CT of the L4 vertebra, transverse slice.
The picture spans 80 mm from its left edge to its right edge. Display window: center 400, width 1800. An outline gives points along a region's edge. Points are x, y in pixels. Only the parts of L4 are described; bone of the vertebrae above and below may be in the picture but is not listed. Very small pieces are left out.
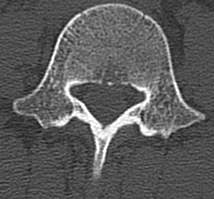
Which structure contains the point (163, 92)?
The left pedicle of L4.
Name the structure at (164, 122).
The left lamina and pars region of L4.
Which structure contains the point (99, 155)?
The spinous process of L4.
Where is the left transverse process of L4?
Outline (181, 97) (190, 107) (205, 115) (204, 122) (196, 123) (186, 129) (180, 128) (180, 112) (177, 109) (180, 107).
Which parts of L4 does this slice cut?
The vertebral body, both pedicles, both transverse processes, both laminae with the pars regions and the spinous process.